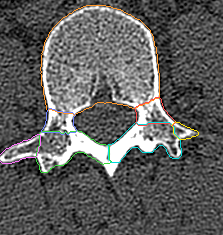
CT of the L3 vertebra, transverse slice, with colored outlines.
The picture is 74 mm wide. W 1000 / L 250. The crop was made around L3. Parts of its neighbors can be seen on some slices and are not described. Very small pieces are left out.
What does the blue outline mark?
The right pedicle of L3.
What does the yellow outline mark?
The left transverse process of L3.
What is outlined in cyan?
The left lamina and pars region of L3.
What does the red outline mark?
The left pedicle of L3.
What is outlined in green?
The right lamina and pars region of L3.
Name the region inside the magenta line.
The right transverse process of L3.
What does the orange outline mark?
The vertebral body of L3.